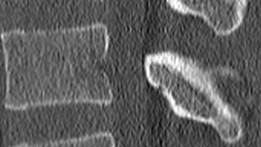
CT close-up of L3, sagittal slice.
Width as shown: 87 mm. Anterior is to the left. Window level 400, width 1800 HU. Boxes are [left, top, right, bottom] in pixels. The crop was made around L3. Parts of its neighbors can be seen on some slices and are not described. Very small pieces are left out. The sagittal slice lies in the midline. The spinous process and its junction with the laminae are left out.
- Of L3, the slice shows the vertebral body.
- Body height: about 28 mm anterior, 26 mm central, 29 mm posterior.
- The bony canal measures about 12 mm from front to back in the midline.
Vertebral body of L3: box [0, 21, 113, 112].